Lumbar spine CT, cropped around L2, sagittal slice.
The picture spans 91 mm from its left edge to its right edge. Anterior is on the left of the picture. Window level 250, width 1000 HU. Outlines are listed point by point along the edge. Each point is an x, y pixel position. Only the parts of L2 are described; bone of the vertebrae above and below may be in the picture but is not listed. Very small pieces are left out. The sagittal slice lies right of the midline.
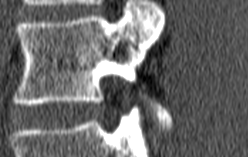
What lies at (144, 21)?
The right superior articular process of L2.
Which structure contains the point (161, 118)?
The right inferior articular process of L2.
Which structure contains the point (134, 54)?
The right lamina and pars region of L2.
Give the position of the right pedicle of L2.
Outline 107,21 119,25 122,50 121,76 101,76 99,72 99,41.
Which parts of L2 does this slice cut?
The vertebral body, the right pedicle, the right superior articular process, the right lamina and pars region and the right inferior articular process.